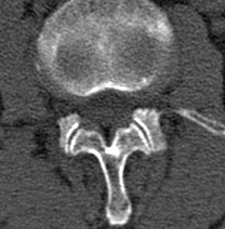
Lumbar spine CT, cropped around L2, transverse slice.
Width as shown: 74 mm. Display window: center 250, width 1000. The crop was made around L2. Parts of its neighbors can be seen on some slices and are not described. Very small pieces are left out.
- The slice cuts L2 through both laminae, both inferior articular processes and the spinous process.